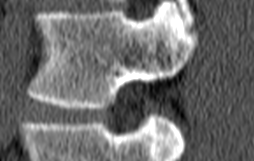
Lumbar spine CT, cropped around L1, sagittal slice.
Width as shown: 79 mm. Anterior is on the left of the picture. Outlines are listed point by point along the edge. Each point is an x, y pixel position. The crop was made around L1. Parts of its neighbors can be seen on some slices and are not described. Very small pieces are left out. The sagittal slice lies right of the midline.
Parts of L1 on this slice: the vertebral body, the right pedicle, the right superior articular process and the right lamina and pars region.
{"vertebral body of L1": "outline 38,11 124,11 133,19 115,105 58,109 26,96 44,58", "right pedicle of L1": "outline 132,21 144,21 142,79 122,86 121,65", "right superior articular process of L1": "outline 162,0 184,2 193,16 199,45 188,64 151,31 149,18", "right lamina and pars region of L1": "outline 149,18 154,36 177,51 185,65 174,78 154,82 144,82 142,79 144,21"}